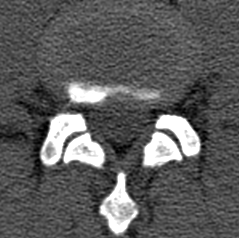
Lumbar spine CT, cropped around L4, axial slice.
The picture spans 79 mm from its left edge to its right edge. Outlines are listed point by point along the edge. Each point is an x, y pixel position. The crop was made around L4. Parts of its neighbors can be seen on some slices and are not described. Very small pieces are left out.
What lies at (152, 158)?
The left lamina of L4.
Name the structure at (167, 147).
The left inferior articular process of L4.
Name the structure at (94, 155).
The right lamina of L4.
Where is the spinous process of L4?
Outline 117,179 126,179 129,193 139,209 137,218 120,235 111,232 99,210.
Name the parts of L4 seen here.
Both laminae, both inferior articular processes and the spinous process.